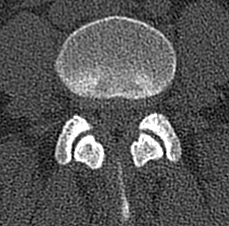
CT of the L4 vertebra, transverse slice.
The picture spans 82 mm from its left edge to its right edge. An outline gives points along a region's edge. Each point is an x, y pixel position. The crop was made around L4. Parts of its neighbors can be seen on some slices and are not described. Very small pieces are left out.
Parts of L4 on this slice: the vertebral body, both laminae and both inferior articular processes.
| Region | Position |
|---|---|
| vertebral body of L4 | outline 113,12 146,21 174,42 178,74 159,94 92,100 59,81 52,62 64,37 |
| right lamina of L4 | outline 96,141 105,149 105,160 100,169 92,170 85,164 93,152 |
| left lamina of L4 | outline 136,141 148,161 139,168 134,165 130,152 131,144 |
| right inferior articular process of L4 | outline 89,133 95,136 96,147 86,163 76,162 73,157 74,148 |
| left inferior articular process of L4 | outline 140,133 148,134 159,142 163,150 161,159 148,161 145,158 137,141 |